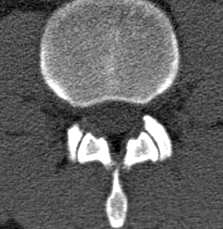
Lumbar spine CT, cropped around L2, axial slice.
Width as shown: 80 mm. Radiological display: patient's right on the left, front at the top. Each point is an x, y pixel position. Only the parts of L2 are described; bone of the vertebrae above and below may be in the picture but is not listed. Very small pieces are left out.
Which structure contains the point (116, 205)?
The spinous process of L2.
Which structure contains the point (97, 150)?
The right lamina of L2.
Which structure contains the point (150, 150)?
The left inferior articular process of L2.
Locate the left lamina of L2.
(134, 154).
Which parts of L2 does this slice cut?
Both laminae, both inferior articular processes and the spinous process.